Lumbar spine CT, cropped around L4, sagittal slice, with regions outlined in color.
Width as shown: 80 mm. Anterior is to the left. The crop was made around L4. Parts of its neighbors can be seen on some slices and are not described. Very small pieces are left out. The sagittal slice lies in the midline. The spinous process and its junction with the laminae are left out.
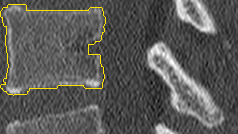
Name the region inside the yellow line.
The vertebral body of L4.